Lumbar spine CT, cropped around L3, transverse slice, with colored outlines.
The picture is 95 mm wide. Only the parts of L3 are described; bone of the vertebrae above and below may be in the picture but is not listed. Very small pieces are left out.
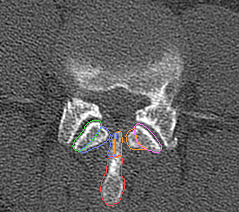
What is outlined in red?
The spinous process of L3.
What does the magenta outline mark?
The left inferior articular process of L3.
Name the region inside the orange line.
The left lamina of L3.
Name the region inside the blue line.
The right lamina of L3.
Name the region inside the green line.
The right inferior articular process of L3.